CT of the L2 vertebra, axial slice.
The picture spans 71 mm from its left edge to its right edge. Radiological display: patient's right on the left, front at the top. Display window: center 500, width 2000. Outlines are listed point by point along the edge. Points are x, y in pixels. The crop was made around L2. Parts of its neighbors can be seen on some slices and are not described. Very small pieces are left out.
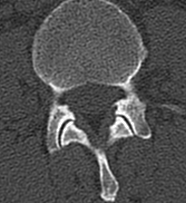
Findings: Parts of L2 on this slice: both laminae, both inferior articular processes and the spinous process.
Position of the right lamina of L2: outline 77,126 84,129 90,142 96,148 101,149 101,153 94,153 83,145 76,143 65,146.
Left lamina of L2: outline 113,124 124,139 109,145 107,143 109,139 109,126.
Position of the right inferior articular process of L2: outline 72,119 75,119 77,127 68,143 62,146 60,141 62,128 67,121.
Left inferior articular process of L2: outline 115,117 123,117 136,135 124,139 113,124.
Spinous process of L2: outline 95,152 102,152 108,156 109,164 118,180 119,191 114,202 105,202 100,198 101,190.